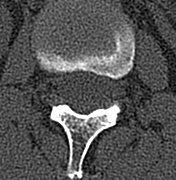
Lumbar spine CT, cropped around L1, transverse slice.
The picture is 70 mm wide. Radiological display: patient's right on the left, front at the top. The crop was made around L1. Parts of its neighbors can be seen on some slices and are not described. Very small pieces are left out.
- Of L1, the slice shows the vertebral body, both laminae and the spinous process.